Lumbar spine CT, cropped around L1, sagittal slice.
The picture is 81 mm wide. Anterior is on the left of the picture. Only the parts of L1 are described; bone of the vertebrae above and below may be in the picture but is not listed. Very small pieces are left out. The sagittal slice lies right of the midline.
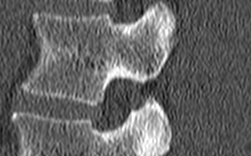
Of L1, the slice shows the vertebral body, the right pedicle, the right superior articular process, the right lamina and pars region and the right inferior articular process.